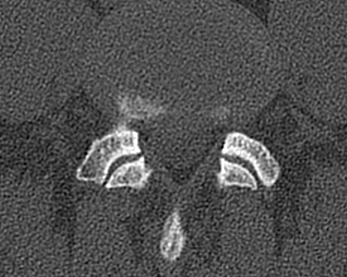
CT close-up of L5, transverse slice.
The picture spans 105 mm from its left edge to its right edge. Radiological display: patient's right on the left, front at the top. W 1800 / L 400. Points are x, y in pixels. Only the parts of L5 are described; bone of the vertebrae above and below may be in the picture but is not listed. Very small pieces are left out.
Findings: Parts of L5 on this slice: the vertebral body, the right pedicle and both superior articular processes.
Vertebral body of L5, in 2 parts: (132, 106); (217, 112).
The right pedicle of L5 is at (124, 123).
Right superior articular process of L5: (103, 152).
Left superior articular process of L5: (238, 144).